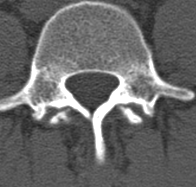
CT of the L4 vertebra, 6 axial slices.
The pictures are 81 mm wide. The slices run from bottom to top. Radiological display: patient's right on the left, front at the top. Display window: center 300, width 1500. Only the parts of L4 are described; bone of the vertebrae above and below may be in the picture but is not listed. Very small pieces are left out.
Image 1, axial, parts of L4: both inferior articular processes.
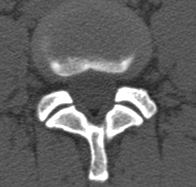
Image 2, axial, parts of L4: both laminae, both inferior articular processes and the spinous process.
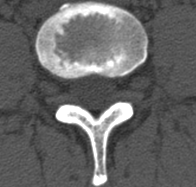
Image 3, axial, parts of L4: the vertebral body, both laminae and the spinous process.
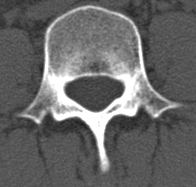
Image 4, axial, parts of L4: the vertebral body, both pedicles, both transverse processes, both laminae with the pars regions and the spinous process.
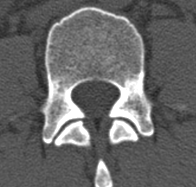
Image 5, axial, parts of L4: the vertebral body, both pedicles, both transverse processes, both superior articular processes and both laminae with the pars regions.
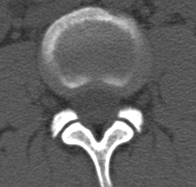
Image 6, axial, parts of L4: the vertebral body and both superior articular processes.
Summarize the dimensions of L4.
On image 4 the right pedicle is about 11 mm wide and the left pedicle about 11 mm. The interpedicular distance on image 4 is about 23 mm. The bony canal measures about 14 mm from front to back in the midline. The body is about 42 mm wide and 30 mm deep at mid-height.